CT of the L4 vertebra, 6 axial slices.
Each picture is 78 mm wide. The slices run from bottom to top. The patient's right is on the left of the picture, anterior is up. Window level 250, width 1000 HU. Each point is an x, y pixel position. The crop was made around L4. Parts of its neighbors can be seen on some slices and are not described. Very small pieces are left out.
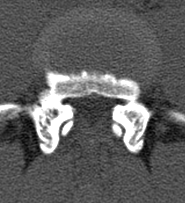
Image 1, axial, parts of L4: right inferior articular process of L4 at (65, 131); left inferior articular process of L4 at (117, 130).
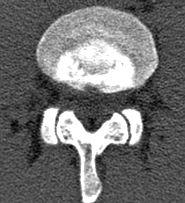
Image 2, axial, parts of L4: vertebral body of L4 at (109, 50); right lamina of L4 at (77, 134); left lamina of L4 at (107, 134); right inferior articular process of L4 at (62, 122); left inferior articular process of L4 at (123, 130); spinous process of L4 at (89, 177).
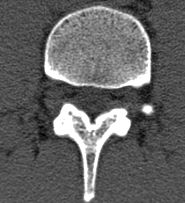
Image 3, axial, parts of L4: vertebral body of L4 at (99, 46); right lamina of L4 at (71, 122); left lamina of L4 at (116, 122); spinous process of L4 at (90, 148).
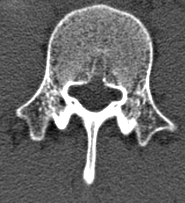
Image 4, axial, parts of L4: vertebral body of L4 at (101, 43); right pedicle of L4 at (52, 91); left pedicle of L4 at (139, 97); right transverse process of L4 at (26, 112); left transverse process of L4 at (159, 122); right lamina and pars region of L4 at (47, 112); left lamina and pars region of L4 at (138, 120); spinous process of L4 at (88, 173).
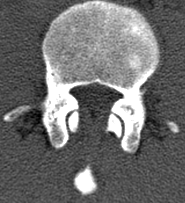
Image 5, axial, parts of L4: vertebral body of L4 at (101, 42); right pedicle of L4 at (55, 91); left pedicle of L4 at (132, 97); right transverse process of L4 at (10, 116); left transverse process of L4 at (170, 125); right superior articular process of L4 at (55, 122); left superior articular process of L4 at (131, 135); right lamina and pars region of L4 at (47, 104); left lamina and pars region of L4 at (140, 112).
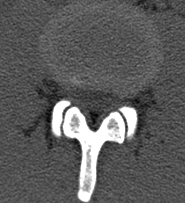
Image 6, axial, parts of L4: right superior articular process of L4 at (56, 118); left superior articular process of L4 at (130, 115).
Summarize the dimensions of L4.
Widths on image 4: right pedicle about 12 mm, left pedicle about 12 mm. The interpedicular distance on image 4 is about 22 mm. Midline anteroposterior diameter of the bony canal: about 12 mm. The vertebral body measures about 46 mm across at its waist and 33 mm from front to back.